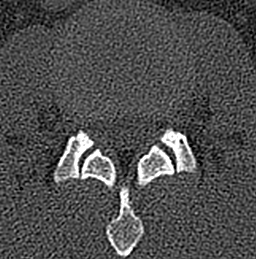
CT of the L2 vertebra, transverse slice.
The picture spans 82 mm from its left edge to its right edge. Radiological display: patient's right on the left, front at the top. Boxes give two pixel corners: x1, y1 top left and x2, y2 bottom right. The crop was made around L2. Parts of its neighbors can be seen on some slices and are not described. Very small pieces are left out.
The slice cuts L2 through both laminae, both inferior articular processes and the spinous process.
The right lamina of L2 is at box x1=96 y1=155 x2=117 y2=188.
Position of the left lamina of L2: box x1=136 y1=151 x2=160 y2=186.
The right inferior articular process of L2 is at box x1=81 y1=149 x2=105 y2=179.
Left inferior articular process of L2: box x1=150 y1=146 x2=175 y2=176.
The spinous process of L2 is at box x1=106 y1=190 x2=144 y2=256.